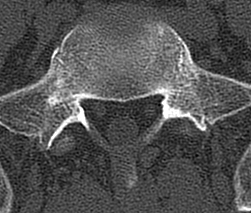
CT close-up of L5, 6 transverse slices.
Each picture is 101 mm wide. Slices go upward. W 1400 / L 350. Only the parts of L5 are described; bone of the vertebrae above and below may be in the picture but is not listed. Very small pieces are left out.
Image 1, axial, parts of L5: the right inferior articular process and the spinous process.
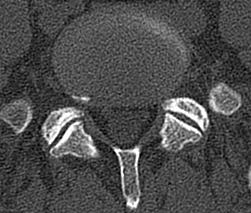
Image 2, axial, parts of L5: both laminae, both inferior articular processes and the spinous process.
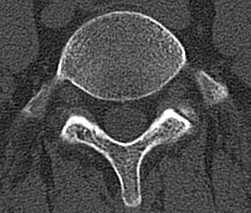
Image 3, axial, parts of L5: the vertebral body, both pedicles, both transverse processes, both laminae with the pars regions, the left inferior articular process and the spinous process.
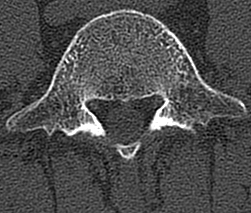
Image 4, axial, parts of L5: the vertebral body, both pedicles, both transverse processes and both laminae with the pars regions.
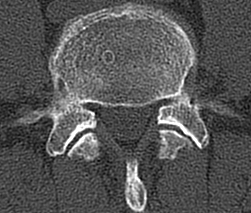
Image 5, axial, parts of L5: the vertebral body, both pedicles, both transverse processes, both superior articular processes and both laminae with the pars regions.
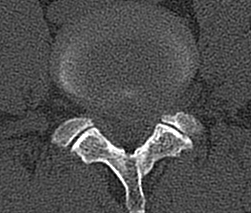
Image 6, axial, parts of L5: both superior articular processes.
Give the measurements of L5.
- The bony canal measures about 17 mm from front to back in the midline.
- The body is about 58 mm wide and 37 mm deep at mid-height.